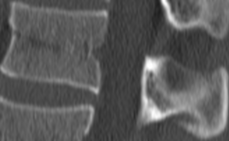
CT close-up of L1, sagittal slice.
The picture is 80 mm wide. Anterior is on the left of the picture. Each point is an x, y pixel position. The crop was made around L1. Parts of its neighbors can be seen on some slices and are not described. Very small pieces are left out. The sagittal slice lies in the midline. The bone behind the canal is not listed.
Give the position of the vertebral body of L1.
(61, 47).
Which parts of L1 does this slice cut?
The vertebral body.
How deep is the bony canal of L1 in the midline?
The bony canal measures about 16 mm from front to back in the midline.